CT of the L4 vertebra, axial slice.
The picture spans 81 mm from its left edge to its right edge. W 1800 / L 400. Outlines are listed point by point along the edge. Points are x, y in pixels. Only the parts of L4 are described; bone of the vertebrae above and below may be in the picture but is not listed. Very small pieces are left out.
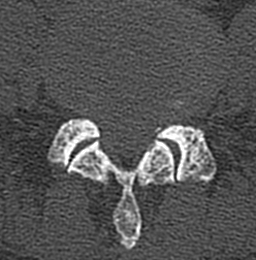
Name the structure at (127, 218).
The spinous process of L4.
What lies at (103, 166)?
The right lamina of L4.
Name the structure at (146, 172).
The left lamina of L4.
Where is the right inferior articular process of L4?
Outline 95,140 100,141 102,152 92,168 84,177 68,172 68,164 75,154.
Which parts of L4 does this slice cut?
Both laminae, both inferior articular processes and the spinous process.